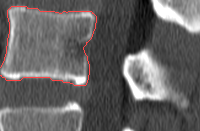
CT of the L4 vertebra, sagittal slice, with colored outlines.
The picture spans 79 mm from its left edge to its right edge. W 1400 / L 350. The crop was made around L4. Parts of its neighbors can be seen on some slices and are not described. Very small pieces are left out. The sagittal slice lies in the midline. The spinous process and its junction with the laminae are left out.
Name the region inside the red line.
The vertebral body of L4.